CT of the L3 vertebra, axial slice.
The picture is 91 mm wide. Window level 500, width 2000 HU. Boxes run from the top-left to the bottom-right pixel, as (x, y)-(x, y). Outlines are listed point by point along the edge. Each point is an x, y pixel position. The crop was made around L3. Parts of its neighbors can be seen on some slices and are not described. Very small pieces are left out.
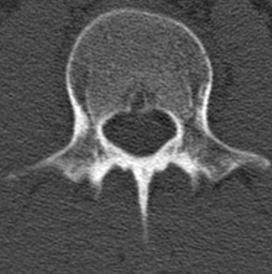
Parts of L3 on this slice: the vertebral body, both pedicles, both transverse processes, the right superior articular process, both laminae with the pars regions and the spinous process. On this slice the right pedicle is about 10 mm wide and the left pedicle about 12 mm. The interpedicular distance on this slice is about 23 mm.
{"vertebral body of L3": "box (65, 8)-(215, 120)", "right pedicle of L3": "box (68, 111)-(115, 146)", "left pedicle of L3": "box (164, 108)-(221, 145)", "right transverse process of L3": "outline (65, 147) (63, 173) (56, 169) (34, 169) (28, 170) (17, 179) (8, 178) (11, 173) (21, 172) (27, 167) (34, 166) (43, 158)", "left transverse process of L3": "box (220, 142)-(271, 169)", "right superior articular process of L3": "box (81, 173)-(104, 197)", "right lamina and pars region of L3": "box (63, 145)-(140, 183)", "left lamina and pars region of L3": "box (140, 143)-(235, 184)", "spinous process of L3": "box (135, 180)-(150, 242)"}